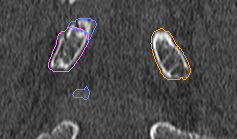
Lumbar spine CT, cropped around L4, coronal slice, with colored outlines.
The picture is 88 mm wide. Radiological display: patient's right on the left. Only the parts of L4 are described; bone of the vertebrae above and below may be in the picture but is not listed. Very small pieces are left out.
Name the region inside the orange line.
The left pedicle of L4.
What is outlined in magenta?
The right pedicle of L4.
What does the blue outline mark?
The vertebral body of L4.